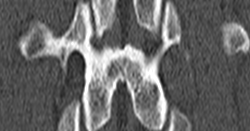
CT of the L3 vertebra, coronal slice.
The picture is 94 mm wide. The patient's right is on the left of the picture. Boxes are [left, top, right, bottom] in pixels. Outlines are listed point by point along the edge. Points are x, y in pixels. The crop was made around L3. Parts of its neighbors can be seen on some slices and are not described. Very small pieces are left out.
- Parts of L3 on this slice: both transverse processes, both superior articular processes, both laminae with the pars regions and both inferior articular processes.
The right transverse process of L3 is at box [18, 22, 55, 58].
Position of the left transverse process of L3: box [220, 22, 249, 54].
The right superior articular process of L3 is at box [71, 0, 95, 37].
Position of the left superior articular process of L3: box [161, 0, 181, 39].
Right lamina and pars region of L3: outline 71,24 78,34 92,37 98,50 104,45 126,45 126,86 121,82 118,85 113,98 112,116 106,124 98,102 82,95 85,68 80,54 75,51 71,55 66,70 54,57 55,36 61,35.
The left lamina and pars region of L3 is at outline 181,31 182,43 170,47 160,62 159,75 165,95 152,101 142,124 133,114 126,88 126,44 140,47 149,57 157,52 162,39.
Right inferior articular process of L3: box [81, 95, 104, 130].
Left inferior articular process of L3: box [144, 95, 169, 130].